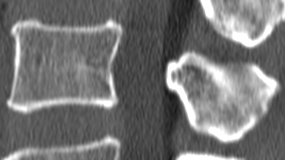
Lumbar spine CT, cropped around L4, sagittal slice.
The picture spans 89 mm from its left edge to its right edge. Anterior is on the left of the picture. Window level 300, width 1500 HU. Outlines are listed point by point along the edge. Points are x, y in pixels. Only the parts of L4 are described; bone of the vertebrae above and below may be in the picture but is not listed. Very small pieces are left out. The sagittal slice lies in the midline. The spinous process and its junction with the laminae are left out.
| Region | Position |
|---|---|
| vertebral body of L4 | outline (18, 18) (38, 18) (45, 24) (121, 21) (125, 34) (114, 65) (117, 107) (111, 111) (50, 107) (33, 114) (9, 111) (5, 106) (12, 83) (9, 30) |
Parts of L4 on this slice: the vertebral body. Body height: about 30 mm anterior, 26 mm central, 29 mm posterior.